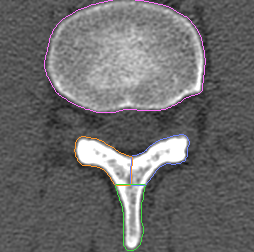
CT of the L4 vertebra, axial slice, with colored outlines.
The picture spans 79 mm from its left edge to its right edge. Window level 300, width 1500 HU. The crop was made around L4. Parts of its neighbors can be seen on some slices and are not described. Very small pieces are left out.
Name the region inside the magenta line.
The vertebral body of L4.
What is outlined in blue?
The left lamina of L4.
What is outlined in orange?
The right lamina of L4.
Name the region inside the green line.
The spinous process of L4.